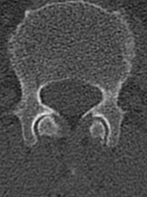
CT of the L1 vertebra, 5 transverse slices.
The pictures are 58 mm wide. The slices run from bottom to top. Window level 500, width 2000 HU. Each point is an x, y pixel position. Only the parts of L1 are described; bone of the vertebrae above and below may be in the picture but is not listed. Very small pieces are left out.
Image 1, axial, parts of L1: right lamina of L1 at (56, 132); right inferior articular process of L1 at (45, 126); left inferior articular process of L1 at (97, 127).
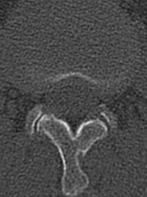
Image 2, axial, parts of L1: vertebral body of L1 at (62, 75); right lamina of L1 at (56, 129); left lamina of L1 at (88, 132); right inferior articular process of L1 at (39, 125); spinous process of L1 at (74, 180).
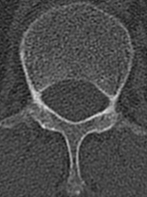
Image 3, axial, parts of L1: vertebral body of L1 at (78, 40); right pedicle of L1 at (36, 93); left pedicle of L1 at (113, 98); right transverse process of L1 at (9, 122); left transverse process of L1 at (136, 129); right lamina and pars region of L1 at (48, 119); left lamina and pars region of L1 at (103, 121); spinous process of L1 at (73, 146).
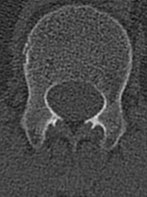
Image 4, axial, parts of L1: vertebral body of L1 at (82, 43); right pedicle of L1 at (35, 95); left pedicle of L1 at (115, 100); right superior articular process of L1 at (36, 133); left superior articular process of L1 at (112, 134); right lamina and pars region of L1 at (31, 112); left lamina and pars region of L1 at (119, 115).
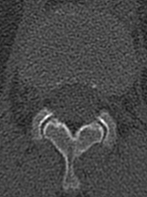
Image 5, axial, parts of L1: vertebral body of L1 at (73, 79); right superior articular process of L1 at (39, 119); left superior articular process of L1 at (104, 117).
Summary: Width of the right pedicle on image 4: about 8 mm. The bony canal measures about 15 mm from front to back in the midline. The body is about 43 mm wide and 29 mm deep at mid-height.